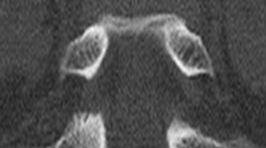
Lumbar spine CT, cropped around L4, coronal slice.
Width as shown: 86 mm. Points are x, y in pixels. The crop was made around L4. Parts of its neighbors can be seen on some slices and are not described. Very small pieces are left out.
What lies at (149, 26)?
The vertebral body of L4.
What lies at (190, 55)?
The left pedicle of L4.
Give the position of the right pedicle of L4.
(83, 57).
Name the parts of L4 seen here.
The vertebral body and both pedicles.
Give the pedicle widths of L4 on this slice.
On this slice the right pedicle is about 13 mm wide and the left pedicle about 13 mm.